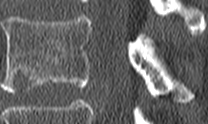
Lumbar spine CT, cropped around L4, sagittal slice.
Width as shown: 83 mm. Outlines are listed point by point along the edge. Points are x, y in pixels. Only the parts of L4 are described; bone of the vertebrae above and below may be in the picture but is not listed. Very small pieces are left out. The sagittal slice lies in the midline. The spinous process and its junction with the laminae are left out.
- Parts of L4 on this slice: the vertebral body.
- The bony canal measures about 16 mm from front to back in the midline.
Vertebral body of L4: outline 81,14 93,23 88,46 91,79 87,87 67,82 33,85 24,80 15,83 16,92 1,89 7,46 2,22 10,17 66,22.